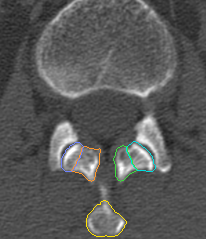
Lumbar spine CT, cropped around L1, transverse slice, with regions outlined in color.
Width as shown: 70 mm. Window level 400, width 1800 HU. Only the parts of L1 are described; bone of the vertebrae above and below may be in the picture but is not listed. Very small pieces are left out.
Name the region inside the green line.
The left lamina of L1.
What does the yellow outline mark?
The spinous process of L1.
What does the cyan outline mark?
The left inferior articular process of L1.
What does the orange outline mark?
The right lamina of L1.
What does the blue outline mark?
The right inferior articular process of L1.